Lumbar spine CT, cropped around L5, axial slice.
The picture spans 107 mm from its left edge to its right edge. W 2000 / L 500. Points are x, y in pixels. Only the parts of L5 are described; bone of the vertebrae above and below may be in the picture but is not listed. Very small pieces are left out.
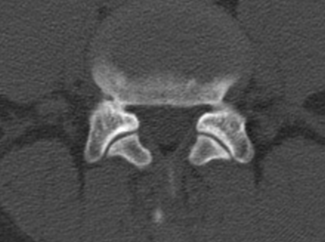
Of L5, the slice shows the vertebral body, both pedicles and both superior articular processes.
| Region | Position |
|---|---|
| vertebral body of L5 | (161, 89) |
| right pedicle of L5 | (109, 103) |
| left pedicle of L5 | (219, 105) |
| right superior articular process of L5 | (104, 128) |
| left superior articular process of L5 | (228, 128) |